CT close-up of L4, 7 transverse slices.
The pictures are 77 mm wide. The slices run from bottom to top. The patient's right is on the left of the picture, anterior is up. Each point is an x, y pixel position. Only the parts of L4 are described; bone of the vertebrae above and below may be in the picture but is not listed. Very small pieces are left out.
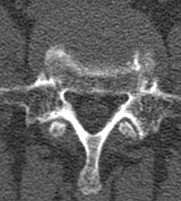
Image 1, axial, parts of L4: right inferior articular process of L4 at (57, 128); left inferior articular process of L4 at (126, 128).
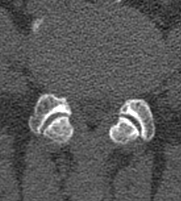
Image 2, axial, parts of L4: vertebral body of L4 at (37, 26); right lamina of L4 at (66, 137); left lamina of L4 at (113, 133); right inferior articular process of L4 at (58, 126); left inferior articular process of L4 at (127, 129).
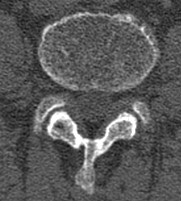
Image 3, axial, parts of L4: vertebral body of L4 at (86, 51); right lamina of L4 at (67, 131); left lamina of L4 at (121, 128); right inferior articular process of L4 at (53, 122); left inferior articular process of L4 at (134, 121); spinous process of L4 at (85, 178).
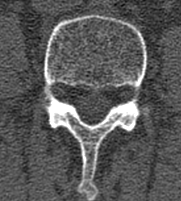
Image 4, axial, parts of L4: vertebral body of L4 at (98, 52); right pedicle of L4 at (49, 81); left pedicle of L4 at (135, 100); right lamina and pars region of L4 at (61, 115); left lamina and pars region of L4 at (120, 116); spinous process of L4 at (89, 154).
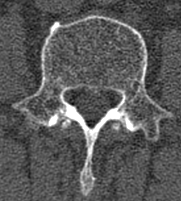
Image 5, axial, parts of L4: vertebral body of L4 at (96, 53); right pedicle of L4 at (51, 91); left pedicle of L4 at (135, 95); right transverse process of L4 at (24, 105); left transverse process of L4 at (159, 113); right lamina and pars region of L4 at (40, 114); left lamina and pars region of L4 at (132, 118); spinous process of L4 at (87, 180).
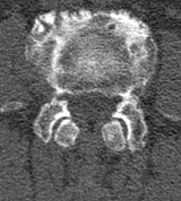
Image 6, axial, parts of L4: vertebral body of L4 at (113, 52); right pedicle of L4 at (58, 92); left pedicle of L4 at (130, 98); right transverse process of L4 at (9, 106); left transverse process of L4 at (172, 116); right superior articular process of L4 at (43, 129); left superior articular process of L4 at (137, 131); right lamina and pars region of L4 at (39, 114); left lamina and pars region of L4 at (138, 109).
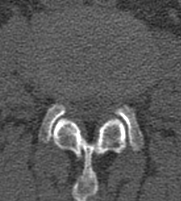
Image 7, axial, parts of L4: right superior articular process of L4 at (56, 111); left superior articular process of L4 at (136, 140).
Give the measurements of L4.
Width of the right pedicle on image 5: about 11 mm. The bony canal measures about 15 mm from front to back in the midline. The vertebral body measures about 44 mm across at its waist and 33 mm from front to back.